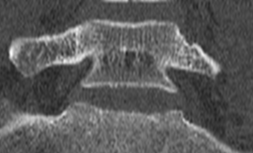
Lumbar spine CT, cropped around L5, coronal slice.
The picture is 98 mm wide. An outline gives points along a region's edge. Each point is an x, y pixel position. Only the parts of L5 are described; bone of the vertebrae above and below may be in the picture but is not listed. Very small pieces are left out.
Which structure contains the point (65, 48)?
The right pedicle of L5.
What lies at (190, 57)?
The left pedicle of L5.
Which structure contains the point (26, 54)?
The right transverse process of L5.
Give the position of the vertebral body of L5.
Outline 92,18 172,21 179,29 176,68 167,66 166,76 178,91 80,86 95,58 81,60 80,26.
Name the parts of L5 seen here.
The vertebral body, both pedicles and both transverse processes.